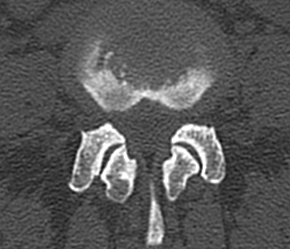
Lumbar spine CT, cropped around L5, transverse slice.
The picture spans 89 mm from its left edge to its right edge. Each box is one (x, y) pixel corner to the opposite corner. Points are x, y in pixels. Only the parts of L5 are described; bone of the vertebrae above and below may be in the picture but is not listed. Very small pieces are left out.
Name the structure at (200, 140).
The left superior articular process of L5.
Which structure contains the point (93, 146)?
The right superior articular process of L5.
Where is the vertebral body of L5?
Box (83, 52) to (215, 111).
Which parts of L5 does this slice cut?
The vertebral body and both superior articular processes.